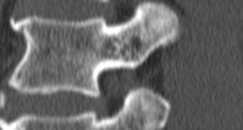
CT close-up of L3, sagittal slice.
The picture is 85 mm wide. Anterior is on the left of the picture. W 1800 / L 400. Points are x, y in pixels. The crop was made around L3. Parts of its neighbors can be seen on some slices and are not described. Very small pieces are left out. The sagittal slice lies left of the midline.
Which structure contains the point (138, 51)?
The left lamina and pars region of L3.
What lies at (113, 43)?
The left pedicle of L3.
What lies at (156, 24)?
The left superior articular process of L3.
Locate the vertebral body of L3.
(60, 54).
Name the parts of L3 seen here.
The vertebral body, the left pedicle, the left superior articular process and the left lamina and pars region.